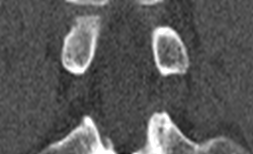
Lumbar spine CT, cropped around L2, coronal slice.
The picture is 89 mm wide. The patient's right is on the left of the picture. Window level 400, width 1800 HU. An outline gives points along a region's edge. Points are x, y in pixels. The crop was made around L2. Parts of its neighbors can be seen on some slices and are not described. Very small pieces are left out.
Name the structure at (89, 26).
The vertebral body of L2.
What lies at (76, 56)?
The right pedicle of L2.
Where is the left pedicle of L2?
Outline 160,25 175,28 184,41 190,54 190,69 186,75 161,76 158,73 151,53 150,34.
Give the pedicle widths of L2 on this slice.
On this slice the right pedicle is about 12 mm wide and the left pedicle about 13 mm.